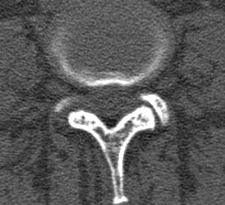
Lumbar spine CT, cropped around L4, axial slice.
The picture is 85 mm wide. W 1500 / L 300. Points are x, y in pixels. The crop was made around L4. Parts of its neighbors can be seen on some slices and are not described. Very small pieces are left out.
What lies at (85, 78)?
The vertebral body of L4.
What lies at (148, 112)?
The left inferior articular process of L4.
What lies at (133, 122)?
The left lamina of L4.
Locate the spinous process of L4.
(114, 154).
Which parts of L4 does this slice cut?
The vertebral body, both laminae, the left inferior articular process and the spinous process.